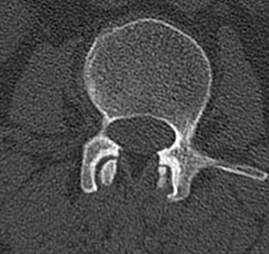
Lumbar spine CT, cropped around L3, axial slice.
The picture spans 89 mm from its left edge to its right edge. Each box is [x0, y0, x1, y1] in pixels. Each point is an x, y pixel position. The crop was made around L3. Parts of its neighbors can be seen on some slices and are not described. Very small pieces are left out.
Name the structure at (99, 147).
The right superior articular process of L3.
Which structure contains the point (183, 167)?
The left superior articular process of L3.
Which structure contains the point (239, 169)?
The left transverse process of L3.
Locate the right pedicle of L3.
Box [98, 118, 113, 135].